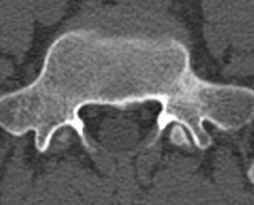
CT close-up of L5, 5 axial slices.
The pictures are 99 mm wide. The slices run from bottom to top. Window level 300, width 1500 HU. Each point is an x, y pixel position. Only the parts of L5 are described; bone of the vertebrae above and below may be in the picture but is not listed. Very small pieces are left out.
Image 1, axial, parts of L5: right inferior articular process of L5 at (63, 136); left inferior articular process of L5 at (178, 136).
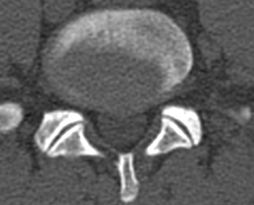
Image 2, axial, parts of L5: vertebral body of L5 at (147, 34); right lamina of L5 at (83, 148); left lamina of L5 at (159, 145); right inferior articular process of L5 at (62, 146); left inferior articular process of L5 at (177, 137); spinous process of L5 at (129, 181).
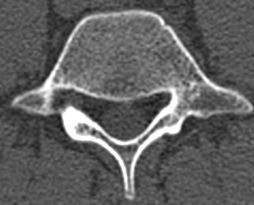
Image 3, axial, parts of L5: vertebral body of L5 at (115, 55); right pedicle of L5 at (49, 88); left pedicle of L5 at (191, 96); right transverse process of L5 at (30, 101); left transverse process of L5 at (219, 99); right lamina and pars region of L5 at (77, 126); left lamina and pars region of L5 at (166, 122); spinous process of L5 at (128, 173).
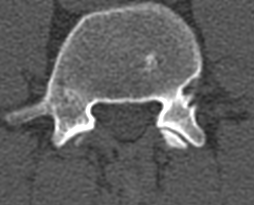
Image 4, axial, parts of L5: vertebral body of L5 at (137, 52); right pedicle of L5 at (58, 98); left pedicle of L5 at (179, 100); right transverse process of L5 at (22, 115); right superior articular process of L5 at (94, 121); left superior articular process of L5 at (189, 129); right lamina and pars region of L5 at (64, 121); left lamina and pars region of L5 at (191, 114).
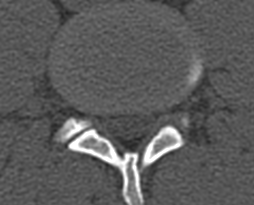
Image 5, axial, parts of L5: right superior articular process of L5 at (70, 127).
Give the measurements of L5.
Summary: Midline anteroposterior diameter of the bony canal: about 14 mm. The body is about 62 mm wide and 35 mm deep at mid-height.